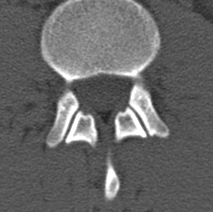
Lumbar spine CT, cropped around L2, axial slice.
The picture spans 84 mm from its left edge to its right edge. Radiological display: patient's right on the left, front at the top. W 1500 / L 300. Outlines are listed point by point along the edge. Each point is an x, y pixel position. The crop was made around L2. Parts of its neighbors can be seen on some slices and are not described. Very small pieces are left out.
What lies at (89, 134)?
The right lamina of L2.
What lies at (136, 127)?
The left inferior articular process of L2.
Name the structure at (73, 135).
The right inferior articular process of L2.
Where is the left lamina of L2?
Outline 118,112 124,113 134,136 118,142 115,139 114,126 114,117.